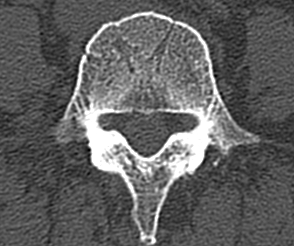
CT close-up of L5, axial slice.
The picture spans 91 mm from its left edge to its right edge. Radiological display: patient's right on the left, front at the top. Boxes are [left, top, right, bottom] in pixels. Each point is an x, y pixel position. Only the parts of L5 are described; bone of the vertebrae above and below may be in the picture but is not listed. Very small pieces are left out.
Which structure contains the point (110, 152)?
The right lamina and pars region of L5.
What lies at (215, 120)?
The left pedicle of L5.
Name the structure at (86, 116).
The right pedicle of L5.
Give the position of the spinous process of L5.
Box [125, 181, 173, 245].
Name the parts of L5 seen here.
The vertebral body, both pedicles, the left transverse process, both laminae with the pars regions and the spinous process.